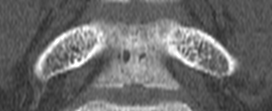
CT of the L5 vertebra, coronal slice.
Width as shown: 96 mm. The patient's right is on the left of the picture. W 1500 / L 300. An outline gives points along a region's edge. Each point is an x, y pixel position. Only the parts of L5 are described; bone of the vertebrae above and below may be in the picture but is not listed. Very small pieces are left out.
- Parts of L5 on this slice: the vertebral body, both pedicles and both transverse processes.
Vertebral body of L5: outline (160, 19) (173, 19) (183, 26) (183, 59) (186, 64) (166, 54) (161, 65) (167, 67) (179, 88) (164, 90) (140, 85) (126, 85) (121, 90) (93, 88) (94, 80) (109, 64) (110, 53) (113, 58) (118, 51) (113, 42) (107, 54) (107, 46) (83, 65) (91, 49) (85, 24) (93, 20) (142, 24).
Right pedicle of L5: outline (76, 24) (85, 24) (89, 31) (88, 43) (91, 49) (88, 58) (82, 67) (51, 76) (48, 61) (53, 51) (51, 45) (54, 39) (71, 30).
Left pedicle of L5: outline (183, 27) (197, 27) (221, 45) (219, 54) (223, 64) (219, 65) (219, 73) (224, 79) (202, 73) (186, 64) (183, 60).
Right transverse process of L5: outline (45, 49) (53, 51) (48, 60) (51, 70) (43, 72) (45, 73) (51, 72) (51, 77) (49, 81) (39, 81) (33, 67) (42, 61) (40, 56).
Left transverse process of L5: outline (221, 50) (231, 52) (237, 60) (237, 70) (226, 78) (220, 77) (219, 74) (219, 64) (223, 63) (219, 54).